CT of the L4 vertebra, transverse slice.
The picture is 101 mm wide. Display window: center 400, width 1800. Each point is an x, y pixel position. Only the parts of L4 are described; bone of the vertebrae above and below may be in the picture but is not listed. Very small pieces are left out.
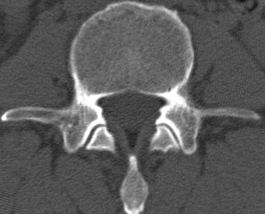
Of L4, the slice shows the vertebral body, both pedicles, both transverse processes, both superior articular processes and both laminae with the pars regions.
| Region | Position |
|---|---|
| vertebral body of L4 | (128, 46) |
| right pedicle of L4 | (83, 98) |
| left pedicle of L4 | (179, 97) |
| right transverse process of L4 | (45, 115) |
| left transverse process of L4 | (224, 111) |
| right superior articular process of L4 | (79, 126) |
| left superior articular process of L4 | (182, 126) |
| right lamina and pars region of L4 | (60, 127) |
| left lamina and pars region of L4 | (193, 112) |